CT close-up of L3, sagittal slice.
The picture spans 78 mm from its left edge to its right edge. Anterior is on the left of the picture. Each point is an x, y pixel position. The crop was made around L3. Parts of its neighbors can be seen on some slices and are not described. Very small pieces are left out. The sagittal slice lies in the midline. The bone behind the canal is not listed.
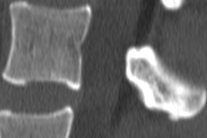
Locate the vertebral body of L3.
(45, 45).
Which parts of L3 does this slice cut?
The vertebral body.
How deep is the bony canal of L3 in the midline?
Midline anteroposterior diameter of the bony canal: about 16 mm.